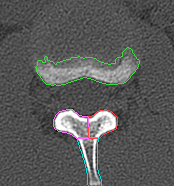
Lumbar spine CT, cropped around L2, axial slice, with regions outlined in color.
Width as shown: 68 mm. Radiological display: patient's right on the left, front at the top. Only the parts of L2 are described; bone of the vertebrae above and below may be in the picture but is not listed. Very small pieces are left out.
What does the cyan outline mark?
The spinous process of L2.
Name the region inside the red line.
The left lamina of L2.
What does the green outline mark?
The vertebral body of L2.
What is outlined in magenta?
The right lamina of L2.